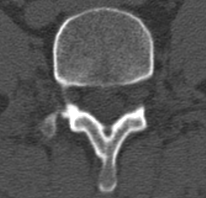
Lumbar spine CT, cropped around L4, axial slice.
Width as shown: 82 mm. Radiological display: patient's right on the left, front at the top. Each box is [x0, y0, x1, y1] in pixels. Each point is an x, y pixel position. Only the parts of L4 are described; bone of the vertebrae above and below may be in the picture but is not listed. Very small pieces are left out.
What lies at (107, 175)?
The spinous process of L4.
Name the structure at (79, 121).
The right lamina of L4.
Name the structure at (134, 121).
The left lamina of L4.
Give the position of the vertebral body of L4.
Box [52, 6, 155, 89].